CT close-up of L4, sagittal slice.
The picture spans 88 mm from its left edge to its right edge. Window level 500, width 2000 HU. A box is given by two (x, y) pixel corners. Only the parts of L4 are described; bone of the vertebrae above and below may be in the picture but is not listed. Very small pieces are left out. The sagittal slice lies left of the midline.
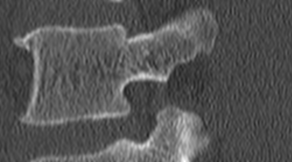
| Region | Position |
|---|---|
| vertebral body of L4 | box (15, 23)-(134, 129) |
| left pedicle of L4 | box (129, 31)-(154, 83) |
| left superior articular process of L4 | box (159, 5)-(218, 59) |
| left lamina and pars region of L4 | box (154, 29)-(195, 84) |
The slice cuts L4 through the vertebral body, the left pedicle, the left superior articular process and the left lamina and pars region.